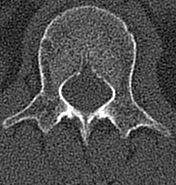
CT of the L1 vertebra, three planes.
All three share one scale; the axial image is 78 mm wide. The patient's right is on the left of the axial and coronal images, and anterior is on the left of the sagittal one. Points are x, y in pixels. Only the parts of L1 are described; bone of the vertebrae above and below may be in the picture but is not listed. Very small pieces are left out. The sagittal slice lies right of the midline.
Image 1, axial, parts of L1: vertebral body of L1 at (84, 40); right pedicle of L1 at (46, 91); left pedicle of L1 at (126, 93); right transverse process of L1 at (26, 113); left transverse process of L1 at (147, 120); right superior articular process of L1 at (46, 129); left superior articular process of L1 at (124, 130); right lamina and pars region of L1 at (48, 111); left lamina and pars region of L1 at (125, 112); spinous process of L1 at (84, 132).
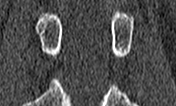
Image 2, coronal, parts of L1: vertebral body of L1 at (119, 19); right pedicle of L1 at (49, 31); left pedicle of L1 at (121, 43).
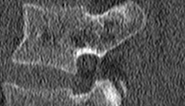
Image 3, sagittal, parts of L1: vertebral body of L1 at (52, 38); right pedicle of L1 at (90, 44); right superior articular process of L1 at (128, 18); right lamina and pars region of L1 at (109, 38).
- On image 1 the right pedicle is about 10 mm wide and the left pedicle about 10 mm.
- On image 1 the pedicles lie about 21 mm apart.
- Midline anteroposterior diameter of the bony canal: about 16 mm.